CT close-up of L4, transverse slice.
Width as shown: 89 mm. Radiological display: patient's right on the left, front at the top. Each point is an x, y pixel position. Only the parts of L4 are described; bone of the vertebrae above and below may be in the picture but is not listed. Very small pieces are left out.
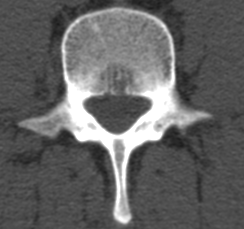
Vertebral body of L4: (113, 51).
Right pedicle of L4: (69, 103).
Left pedicle of L4: (172, 102).
The right transverse process of L4 is at (43, 120).
Position of the left transverse process of L4: (196, 116).
Position of the right lamina and pars region of L4: (84, 127).
Left lamina and pars region of L4: (150, 127).
The spinous process of L4 is at (122, 213).
The slice cuts L4 through the vertebral body, both pedicles, both transverse processes, both laminae with the pars regions and the spinous process. On this slice the right pedicle is about 10 mm wide and the left pedicle about 11 mm. On this slice the pedicles lie about 22 mm apart.